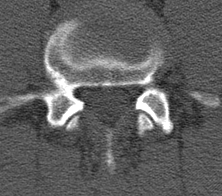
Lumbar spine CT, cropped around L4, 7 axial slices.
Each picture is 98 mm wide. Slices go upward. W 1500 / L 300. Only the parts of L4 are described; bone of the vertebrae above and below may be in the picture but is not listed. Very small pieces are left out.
Image 1, axial, parts of L4: both inferior articular processes.
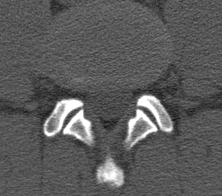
Image 2, axial, parts of L4: both laminae, both inferior articular processes and the spinous process.
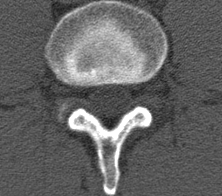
Image 3, axial, parts of L4: the vertebral body, both laminae and the spinous process.
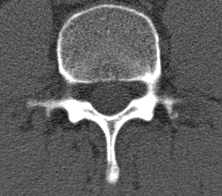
Image 4, axial, parts of L4: the vertebral body, the left pedicle, the right transverse process, both laminae with the pars regions and the spinous process.
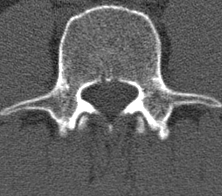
Image 5, axial, parts of L4: the vertebral body, both pedicles, both transverse processes, both superior articular processes and both laminae with the pars regions.
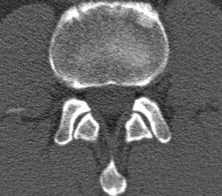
Image 6, axial, parts of L4: the vertebral body, the right transverse process and both superior articular processes.
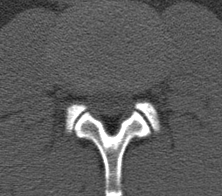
Image 7, axial, parts of L4: both superior articular processes.
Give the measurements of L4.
- On image 5 the right pedicle is about 13 mm wide and the left pedicle about 13 mm.
- The interpedicular distance on image 5 is about 24 mm.
- The vertebral body measures about 46 mm across at its waist and 35 mm from front to back.